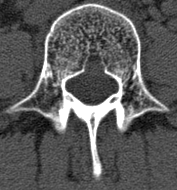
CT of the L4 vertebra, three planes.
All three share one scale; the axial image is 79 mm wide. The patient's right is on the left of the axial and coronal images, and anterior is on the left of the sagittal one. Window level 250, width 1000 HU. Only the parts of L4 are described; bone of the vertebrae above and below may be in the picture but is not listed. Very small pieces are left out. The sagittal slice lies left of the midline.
Image 1, axial, parts of L4: the vertebral body, both pedicles, both transverse processes, both superior articular processes, both laminae with the pars regions and the spinous process.
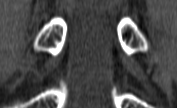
Image 2, coronal, parts of L4: both pedicles.
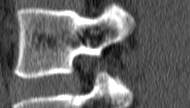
Image 3, sagittal, parts of L4: the vertebral body, the left pedicle, the left superior articular process and the left lamina and pars region.
Widths on image 1: right pedicle about 12 mm, left pedicle about 11 mm. The interpedicular distance on image 1 is about 22 mm.